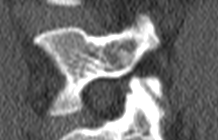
Lumbar spine CT, cropped around L5, sagittal slice.
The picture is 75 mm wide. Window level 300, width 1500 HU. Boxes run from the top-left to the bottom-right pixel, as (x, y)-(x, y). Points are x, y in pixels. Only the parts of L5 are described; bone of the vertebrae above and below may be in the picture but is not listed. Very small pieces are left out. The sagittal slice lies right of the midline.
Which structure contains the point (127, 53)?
The right lamina and pars region of L5.
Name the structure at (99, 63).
The right pedicle of L5.
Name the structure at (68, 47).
The vertebral body of L5.
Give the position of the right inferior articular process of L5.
Box (144, 83)-(166, 105).